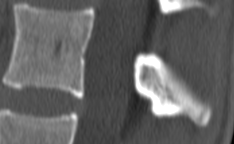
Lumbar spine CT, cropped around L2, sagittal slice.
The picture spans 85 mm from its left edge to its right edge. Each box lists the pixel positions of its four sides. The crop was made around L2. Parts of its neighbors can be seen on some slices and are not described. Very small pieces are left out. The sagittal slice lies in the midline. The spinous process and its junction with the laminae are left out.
The vertebral body of L2 is at box left=1, top=3, right=96, bottom=99.
- The slice cuts L2 through the vertebral body.
- Midline anteroposterior diameter of the bony canal: about 18 mm.